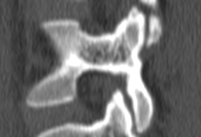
CT of the L4 vertebra, sagittal slice.
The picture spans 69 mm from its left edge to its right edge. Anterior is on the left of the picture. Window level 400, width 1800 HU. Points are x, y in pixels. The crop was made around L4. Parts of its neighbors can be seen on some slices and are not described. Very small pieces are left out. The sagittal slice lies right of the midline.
- Parts of L4 on this slice: the vertebral body, the right pedicle, the right superior articular process, the right lamina and pars region and the right inferior articular process.
Position of the vertebral body of L4: (69, 41).
Position of the right pedicle of L4: (101, 55).
Right superior articular process of L4: (131, 29).
The right lamina and pars region of L4 is at (129, 63).
Position of the right inferior articular process of L4: (143, 107).